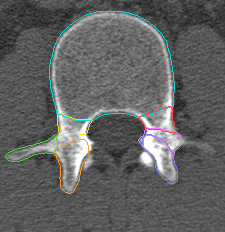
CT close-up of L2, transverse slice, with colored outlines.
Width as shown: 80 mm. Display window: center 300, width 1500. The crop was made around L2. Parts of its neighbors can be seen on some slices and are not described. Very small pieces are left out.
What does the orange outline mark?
The right superior articular process of L2.
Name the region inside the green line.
The right transverse process of L2.
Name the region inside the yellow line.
The right pedicle of L2.
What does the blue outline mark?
The left superior articular process of L2.
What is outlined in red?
The left pedicle of L2.
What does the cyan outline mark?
The vertebral body of L2.
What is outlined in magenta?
The left lamina and pars region of L2.